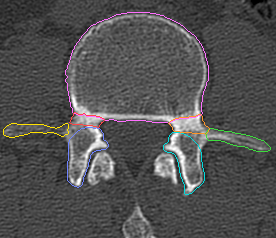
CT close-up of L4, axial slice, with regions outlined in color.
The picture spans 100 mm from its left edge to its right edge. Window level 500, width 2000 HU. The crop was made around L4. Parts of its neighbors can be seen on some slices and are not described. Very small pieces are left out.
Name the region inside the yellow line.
The right transverse process of L4.
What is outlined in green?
The left transverse process of L4.
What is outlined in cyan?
The left superior articular process of L4.
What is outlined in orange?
The left pedicle of L4.
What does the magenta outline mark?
The vertebral body of L4.
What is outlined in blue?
The right superior articular process of L4.
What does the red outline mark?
The right pedicle of L4.